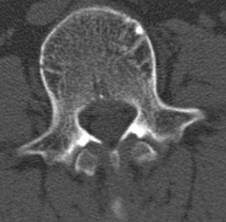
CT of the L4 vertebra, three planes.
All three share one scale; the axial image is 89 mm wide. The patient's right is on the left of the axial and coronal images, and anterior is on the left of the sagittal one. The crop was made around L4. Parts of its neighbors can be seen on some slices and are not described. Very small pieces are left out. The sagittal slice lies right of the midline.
Image 1, axial, parts of L4: the vertebral body, both pedicles, both transverse processes, both superior articular processes, both laminae with the pars regions and the spinous process.
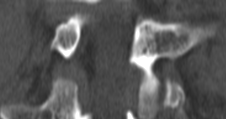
Image 2, coronal, parts of L4: the vertebral body, the right pedicle, the left transverse process, the left superior articular process, the left lamina and pars region and the left inferior articular process.
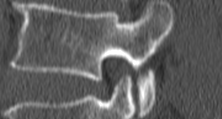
Image 3, sagittal, parts of L4: the vertebral body, the right pedicle, the right superior articular process, the right lamina and pars region and the right inferior articular process.
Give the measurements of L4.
- Widths on image 1: right pedicle about 11 mm, left pedicle about 11 mm.
- On image 1 the pedicles lie about 23 mm apart.